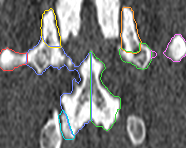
CT of the L1 vertebra, coronal slice, with outlines drawn in.
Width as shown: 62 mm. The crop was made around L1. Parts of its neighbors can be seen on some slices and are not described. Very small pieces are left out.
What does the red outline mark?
The right transverse process of L1.
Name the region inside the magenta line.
The left transverse process of L1.
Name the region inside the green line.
The left lamina and pars region of L1.
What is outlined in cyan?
The right inferior articular process of L1.
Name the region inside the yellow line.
The right superior articular process of L1.
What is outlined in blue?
The right lamina and pars region of L1.
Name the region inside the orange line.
The left superior articular process of L1.